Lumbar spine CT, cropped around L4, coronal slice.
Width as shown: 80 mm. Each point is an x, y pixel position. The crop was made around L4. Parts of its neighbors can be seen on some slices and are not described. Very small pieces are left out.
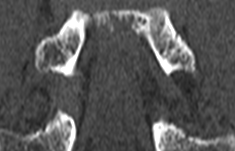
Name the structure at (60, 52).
The right pedicle of L4.
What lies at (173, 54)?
The left pedicle of L4.
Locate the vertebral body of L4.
(148, 22).
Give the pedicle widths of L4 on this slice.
Widths on this slice: right pedicle about 15 mm, left pedicle about 12 mm.